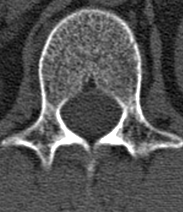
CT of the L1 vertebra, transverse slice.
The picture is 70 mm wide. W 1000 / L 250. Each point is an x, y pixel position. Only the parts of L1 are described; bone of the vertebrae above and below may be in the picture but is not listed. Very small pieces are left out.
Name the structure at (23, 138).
The right transverse process of L1.
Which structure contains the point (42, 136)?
The right lamina and pars region of L1.
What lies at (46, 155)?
The right superior articular process of L1.
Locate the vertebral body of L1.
(91, 48).
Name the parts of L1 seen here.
The vertebral body, both pedicles, both transverse processes, the right superior articular process and both laminae with the pars regions.
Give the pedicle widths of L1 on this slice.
Widths on this slice: right pedicle about 8 mm, left pedicle about 8 mm.